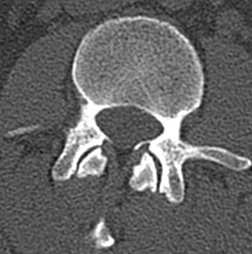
Lumbar spine CT, cropped around L3, axial slice.
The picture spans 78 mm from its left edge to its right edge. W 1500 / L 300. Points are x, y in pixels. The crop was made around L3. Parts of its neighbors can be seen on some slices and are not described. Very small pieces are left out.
Parts of L3 on this slice: the vertebral body, both pedicles, both transverse processes, both superior articular processes and both laminae with the pars regions.
Vertebral body of L3: (132, 61).
The right pedicle of L3 is at (88, 112).
Position of the left pedicle of L3: (169, 126).
Position of the right transverse process of L3: (21, 131).
Left transverse process of L3: (215, 154).
The right superior articular process of L3 is at (85, 138).
Position of the left superior articular process of L3: (170, 156).
Right lamina and pars region of L3: (71, 130).
Left lamina and pars region of L3: (188, 150).